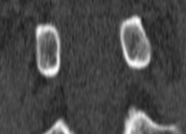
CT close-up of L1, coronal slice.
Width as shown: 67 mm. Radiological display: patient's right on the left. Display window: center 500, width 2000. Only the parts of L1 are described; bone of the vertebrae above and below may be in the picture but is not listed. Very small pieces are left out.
Parts of L1 on this slice: both pedicles. On this slice the right pedicle is about 9 mm wide and the left pedicle about 11 mm.